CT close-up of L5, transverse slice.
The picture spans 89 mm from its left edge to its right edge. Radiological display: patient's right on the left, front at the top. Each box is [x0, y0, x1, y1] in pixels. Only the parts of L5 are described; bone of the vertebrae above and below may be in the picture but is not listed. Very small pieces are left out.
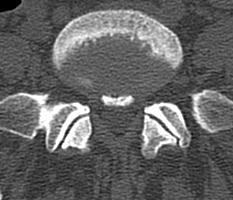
Parts of L5 on this slice: the vertebral body, the left lamina and both inferior articular processes.
{"vertebral body of L5": "box [52, 11, 183, 71]", "left lamina of L5": "box [140, 133, 159, 160]", "right inferior articular process of L5": "box [62, 116, 92, 152]", "left inferior articular process of L5": "box [142, 115, 176, 148]"}